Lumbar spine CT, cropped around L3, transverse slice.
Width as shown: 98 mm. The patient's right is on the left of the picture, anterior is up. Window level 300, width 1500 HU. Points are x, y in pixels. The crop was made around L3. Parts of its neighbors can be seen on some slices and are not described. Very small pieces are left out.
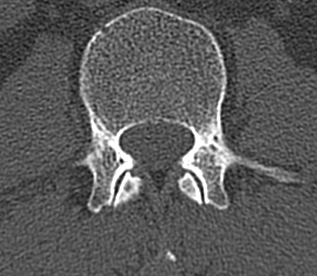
- Parts of L3 on this slice: the vertebral body, both pedicles, the left transverse process, both superior articular processes and both laminae with the pars regions.
- On this slice the right pedicle is about 9 mm wide.
Position of the vertebral body of L3: (148, 65).
The right pedicle of L3 is at (98, 140).
The left pedicle of L3 is at (214, 135).
The left transverse process of L3 is at (278, 174).
The right superior articular process of L3 is at (110, 169).
Position of the left superior articular process of L3: (215, 194).
Position of the right lamina and pars region of L3: (91, 159).
Position of the left lamina and pars region of L3: (224, 158).